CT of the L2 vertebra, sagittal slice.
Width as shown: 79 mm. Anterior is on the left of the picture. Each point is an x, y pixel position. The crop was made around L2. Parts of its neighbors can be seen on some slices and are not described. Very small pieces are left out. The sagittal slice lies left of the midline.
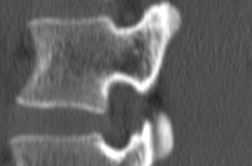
Findings: The slice cuts L2 through the vertebral body, the left pedicle, the left superior articular process, the left lamina and pars region and the left inferior articular process.
Position of the vertebral body of L2: (71, 71).
Left pedicle of L2: (120, 58).
The left superior articular process of L2 is at (160, 22).
Position of the left lamina and pars region of L2: (148, 60).
The left inferior articular process of L2 is at (164, 128).